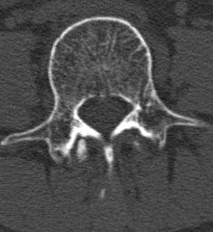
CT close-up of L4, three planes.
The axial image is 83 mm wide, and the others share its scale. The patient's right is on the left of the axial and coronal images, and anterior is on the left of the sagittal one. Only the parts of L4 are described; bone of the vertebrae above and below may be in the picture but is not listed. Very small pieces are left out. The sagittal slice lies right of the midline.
Image 1, axial, parts of L4: the vertebral body, both pedicles, both transverse processes, both superior articular processes, both laminae with the pars regions and the spinous process.
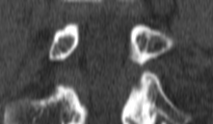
Image 2, coronal, parts of L4: both pedicles and the left transverse process.
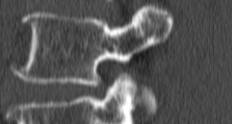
Image 3, sagittal, parts of L4: the vertebral body, the right pedicle, the right superior articular process, the right lamina and pars region and the right inferior articular process.
Summary: On image 1 the right pedicle is about 11 mm wide and the left pedicle about 11 mm. On image 1 the pedicles lie about 20 mm apart.